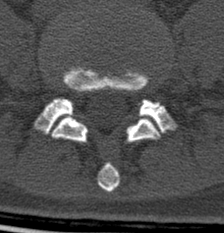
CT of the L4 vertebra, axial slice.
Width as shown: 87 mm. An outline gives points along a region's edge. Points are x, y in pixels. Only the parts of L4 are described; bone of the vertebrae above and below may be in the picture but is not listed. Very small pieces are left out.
- The slice cuts L4 through both laminae, both inferior articular processes and the spinous process.
The right lamina of L4 is at outline 79,122 85,123 88,127 86,144 73,141 78,135.
The left lamina of L4 is at outline 129,125 134,125 134,130 140,142 130,144 125,142 125,129.
Right inferior articular process of L4: outline 65,116 73,116 78,120 79,131 77,138 73,141 53,139 50,135 51,131.
Left inferior articular process of L4: outline 141,118 148,119 157,127 161,133 159,140 140,141 138,139 134,131 134,124.
The spinous process of L4 is at outline 107,162 119,170 122,180 119,186 111,192 103,190 97,184 98,172.